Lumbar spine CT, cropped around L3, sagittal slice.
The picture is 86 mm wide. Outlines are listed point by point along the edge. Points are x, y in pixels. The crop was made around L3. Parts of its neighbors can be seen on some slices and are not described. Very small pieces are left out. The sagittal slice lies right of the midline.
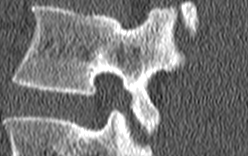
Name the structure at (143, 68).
The right lamina and pars region of L3.
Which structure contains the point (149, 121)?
The right inferior articular process of L3.
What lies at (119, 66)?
The right pedicle of L3.
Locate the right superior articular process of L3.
Outline (156, 6) (174, 6) (177, 12) (176, 36) (185, 63) (171, 71) (162, 70) (150, 57) (142, 38) (140, 25).